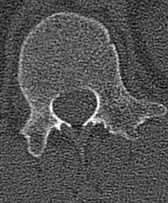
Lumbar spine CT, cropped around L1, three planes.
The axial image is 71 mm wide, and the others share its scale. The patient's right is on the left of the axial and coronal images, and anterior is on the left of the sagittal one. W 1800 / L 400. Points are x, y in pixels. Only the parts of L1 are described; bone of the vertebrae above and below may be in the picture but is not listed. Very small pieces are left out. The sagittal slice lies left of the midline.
Image 1, axial, parts of L1: vertebral body of L1 at (65, 51); right pedicle of L1 at (35, 106); left pedicle of L1 at (117, 93); left transverse process of L1 at (145, 110); right superior articular process of L1 at (37, 141); left superior articular process of L1 at (117, 130); right lamina and pars region of L1 at (52, 121); left lamina and pars region of L1 at (124, 116).
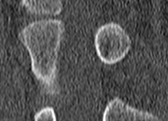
Image 2, coronal, parts of L1: vertebral body of L1 at (43, 39); left pedicle of L1 at (112, 44).
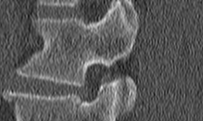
Image 3, sagittal, parts of L1: vertebral body of L1 at (59, 60); left pedicle of L1 at (94, 41); left superior articular process of L1 at (119, 23); left lamina and pars region of L1 at (116, 50); left inferior articular process of L1 at (129, 96).
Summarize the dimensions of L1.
Widths on image 1: right pedicle about 10 mm, left pedicle about 14 mm. The interpedicular distance on image 1 is about 18 mm. The bony canal measures about 10 mm from front to back in the midline.